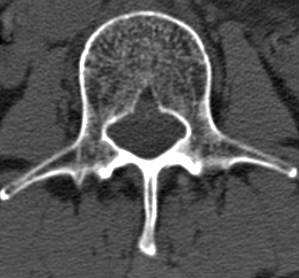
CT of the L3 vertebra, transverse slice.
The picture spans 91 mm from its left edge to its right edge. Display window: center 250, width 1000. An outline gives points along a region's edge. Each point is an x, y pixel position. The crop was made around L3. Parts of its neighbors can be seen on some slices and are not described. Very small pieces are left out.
Of L3, the slice shows the vertebral body, both pedicles, both transverse processes, both laminae with the pars regions and the spinous process. The interpedicular distance on this slice is about 22 mm.
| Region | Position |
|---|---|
| vertebral body of L3 | outline 135,9 166,12 200,34 213,64 211,111 178,120 139,113 117,122 82,108 78,71 86,39 |
| right pedicle of L3 | outline 82,108 117,121 109,128 109,135 117,146 71,147 79,132 |
| left pedicle of L3 | outline 205,111 211,111 217,127 224,135 223,141 177,143 185,133 184,127 178,121 179,117 |
| right transverse process of L3 | outline 70,145 73,152 68,175 52,177 28,187 8,201 0,200 0,190 6,184 |
| left transverse process of L3 | outline 224,135 289,163 298,170 297,178 253,164 230,164 221,143 |
| right lamina and pars region of L3 | outline 92,146 120,146 148,158 150,179 144,181 135,166 126,165 117,168 108,180 89,178 81,187 76,186 68,176 72,150 |
| left lamina and pars region of L3 | outline 208,142 223,143 225,155 233,164 230,169 215,168 202,175 190,175 182,167 174,166 164,168 157,181 150,179 148,158 153,158 175,143 |
| spinous process of L3 | outline 149,178 158,182 155,257 147,257 136,249 145,224 143,185 |